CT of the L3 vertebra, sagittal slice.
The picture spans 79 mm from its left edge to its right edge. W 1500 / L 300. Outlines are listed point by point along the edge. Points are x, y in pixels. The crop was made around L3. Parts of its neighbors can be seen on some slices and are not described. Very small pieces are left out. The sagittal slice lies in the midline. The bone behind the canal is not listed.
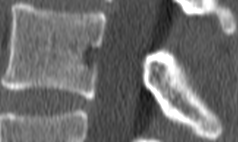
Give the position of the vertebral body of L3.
Outline 17,2 56,14 104,11 108,25 94,54 98,92 92,101 67,89 10,92 0,86 10,8.
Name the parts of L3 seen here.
The vertebral body.
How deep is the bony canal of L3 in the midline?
Midline anteroposterior diameter of the bony canal: about 16 mm.